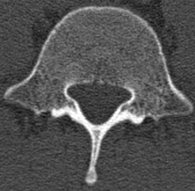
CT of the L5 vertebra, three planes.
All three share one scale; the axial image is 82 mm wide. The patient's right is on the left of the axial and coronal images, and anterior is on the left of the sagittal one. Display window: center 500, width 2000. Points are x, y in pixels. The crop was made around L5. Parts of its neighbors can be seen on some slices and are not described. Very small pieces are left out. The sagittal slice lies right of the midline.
Image 1, axial, parts of L5: vertebral body of L5 at (96, 44); right pedicle of L5 at (40, 80); left pedicle of L5 at (159, 89); right transverse process of L5 at (20, 92); left transverse process of L5 at (178, 104); right lamina and pars region of L5 at (58, 105); left lamina and pars region of L5 at (135, 109); spinous process of L5 at (91, 176).
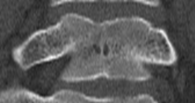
Image 2, coronal, parts of L5: vertebral body of L5 at (110, 48); right pedicle of L5 at (45, 46); left pedicle of L5 at (163, 52); right transverse process of L5 at (21, 52).
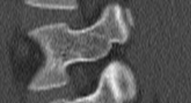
Image 3, sagittal, parts of L5: vertebral body of L5 at (56, 38); right pedicle of L5 at (82, 45); right superior articular process of L5 at (111, 19); right lamina and pars region of L5 at (102, 45); right inferior articular process of L5 at (131, 85).
The bony canal measures about 16 mm from front to back in the midline.